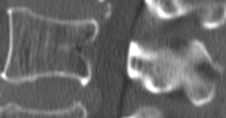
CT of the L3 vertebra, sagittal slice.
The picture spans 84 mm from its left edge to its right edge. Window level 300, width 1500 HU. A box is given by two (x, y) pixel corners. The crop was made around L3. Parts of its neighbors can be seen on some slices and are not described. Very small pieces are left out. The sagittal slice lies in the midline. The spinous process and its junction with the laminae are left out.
Parts of L3 on this slice: the vertebral body. Body height: about 29 mm anterior, 22 mm central, 26 mm posterior.
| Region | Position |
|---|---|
| vertebral body of L3 | box (0, 7)-(101, 87) |